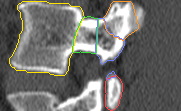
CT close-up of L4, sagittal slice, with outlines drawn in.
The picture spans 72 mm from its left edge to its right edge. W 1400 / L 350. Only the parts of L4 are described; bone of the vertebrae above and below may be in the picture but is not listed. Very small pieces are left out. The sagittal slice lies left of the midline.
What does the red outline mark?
The left inferior articular process of L4.
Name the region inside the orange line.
The left superior articular process of L4.
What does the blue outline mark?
The left lamina and pars region of L4.
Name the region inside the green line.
The left pedicle of L4.
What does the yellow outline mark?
The vertebral body of L4.